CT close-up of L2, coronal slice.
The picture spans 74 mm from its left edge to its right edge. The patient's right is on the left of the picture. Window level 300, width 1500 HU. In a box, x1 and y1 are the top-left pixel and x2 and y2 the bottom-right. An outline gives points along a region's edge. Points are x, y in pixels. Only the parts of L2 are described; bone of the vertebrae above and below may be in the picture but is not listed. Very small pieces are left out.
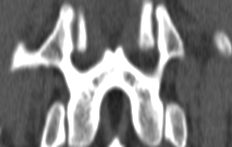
Findings: Parts of L2 on this slice: both transverse processes, both superior articular processes, both laminae with the pars regions and both inferior articular processes.
Right transverse process of L2: box x1=10 y1=42 x2=45 y2=71.
The left transverse process of L2 is at box x1=212 y1=30 x2=231 y2=57.
The right superior articular process of L2 is at box x1=48 y1=2 x2=76 y2=52.
Position of the left superior articular process of L2: box x1=155 y1=2 x2=182 y2=52.
Right lamina and pars region of L2: outline 47,39 48,46 56,52 74,49 72,60 81,71 93,66 105,49 115,49 115,87 109,90 103,100 101,121 95,139 91,140 81,109 74,102 68,102 68,91 61,73 54,67 38,66.
Left lamina and pars region of L2: outline 183,42 185,57 173,58 167,64 161,82 161,98 151,103 135,133 129,101 123,91 115,87 115,49 122,45 135,67 150,73 157,65 158,49 174,52.
The right inferior articular process of L2 is at box x1=66 y1=102 x2=92 y2=146.
The left inferior articular process of L2 is at box x1=138 y1=98 x2=165 y2=146.